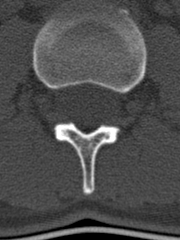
CT of the L2 vertebra, transverse slice.
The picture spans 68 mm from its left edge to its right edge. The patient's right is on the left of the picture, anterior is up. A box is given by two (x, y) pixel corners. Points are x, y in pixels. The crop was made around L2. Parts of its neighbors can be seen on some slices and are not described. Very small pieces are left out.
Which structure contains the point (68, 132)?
The right lamina of L2.
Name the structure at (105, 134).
The left lamina of L2.
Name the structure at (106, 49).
The vertebral body of L2.
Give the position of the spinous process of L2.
Box (75, 150)-(98, 187).
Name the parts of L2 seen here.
The vertebral body, both laminae and the spinous process.